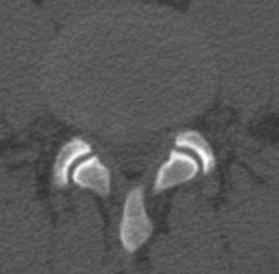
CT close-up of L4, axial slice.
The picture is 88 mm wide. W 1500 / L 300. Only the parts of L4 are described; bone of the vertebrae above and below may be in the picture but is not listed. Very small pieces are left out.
- The slice cuts L4 through both laminae, both inferior articular processes and the spinous process.